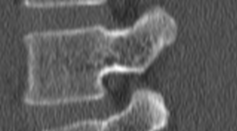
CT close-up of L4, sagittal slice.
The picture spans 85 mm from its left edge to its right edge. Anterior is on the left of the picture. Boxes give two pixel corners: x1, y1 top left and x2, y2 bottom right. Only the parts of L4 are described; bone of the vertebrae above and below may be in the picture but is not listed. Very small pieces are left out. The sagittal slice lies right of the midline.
Position of the vertebral body of L4: box x1=23 y1=25 x2=108 y2=105.
Position of the right pedicle of L4: box x1=103 y1=24 x2=130 y2=77.
The right superior articular process of L4 is at box x1=132 y1=4 x2=177 y2=47.
Right lamina and pars region of L4: box x1=129 y1=26 x2=165 y2=74.
- Parts of L4 on this slice: the vertebral body, the right pedicle, the right superior articular process and the right lamina and pars region.